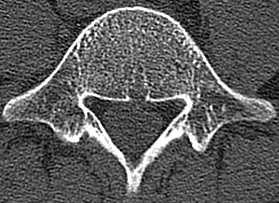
CT close-up of L5, transverse slice.
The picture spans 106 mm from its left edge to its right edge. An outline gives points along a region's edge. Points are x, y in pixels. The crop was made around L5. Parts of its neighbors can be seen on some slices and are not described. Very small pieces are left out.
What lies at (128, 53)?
The vertebral body of L5.
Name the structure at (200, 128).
The left lamina and pars region of L5.
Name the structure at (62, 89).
The right pedicle of L5.
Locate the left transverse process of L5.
Outline 229,89 271,103 276,107 275,115 271,120 240,121 227,118.